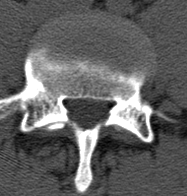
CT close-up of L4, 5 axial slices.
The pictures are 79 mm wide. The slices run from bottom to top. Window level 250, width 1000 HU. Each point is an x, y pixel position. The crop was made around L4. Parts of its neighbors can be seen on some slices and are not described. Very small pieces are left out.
Image 1, axial, parts of L4: right inferior articular process of L4 at (59, 125).
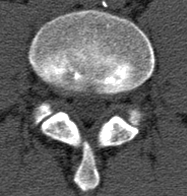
Image 2, axial, parts of L4: vertebral body of L4 at (86, 51); right lamina of L4 at (66, 132); left lamina of L4 at (109, 135); right inferior articular process of L4 at (47, 126); left inferior articular process of L4 at (122, 125); spinous process of L4 at (87, 177).
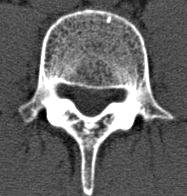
Image 3, axial, parts of L4: vertebral body of L4 at (95, 48); right pedicle of L4 at (46, 94); left pedicle of L4 at (140, 93); left transverse process of L4 at (159, 111); right lamina and pars region of L4 at (67, 115); left lamina and pars region of L4 at (116, 115); spinous process of L4 at (88, 150).
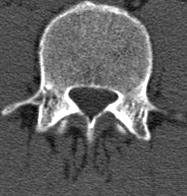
Image 4, axial, parts of L4: vertebral body of L4 at (99, 45); right pedicle of L4 at (52, 91); left pedicle of L4 at (133, 93); right transverse process of L4 at (33, 100); left transverse process of L4 at (151, 107); right superior articular process of L4 at (43, 128); left superior articular process of L4 at (137, 128); right lamina and pars region of L4 at (55, 113); left lamina and pars region of L4 at (125, 114).
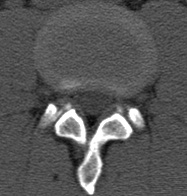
Image 5, axial, parts of L4: vertebral body of L4 at (65, 84); right superior articular process of L4 at (52, 112); left superior articular process of L4 at (136, 118).
Summary: On image 4 the right pedicle is about 13 mm wide and the left pedicle about 12 mm. The interpedicular distance on image 4 is about 19 mm. The bony canal measures about 12 mm from front to back in the midline. The vertebral body measures about 47 mm across at its waist and 33 mm from front to back.